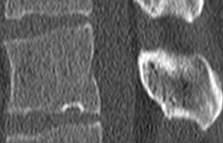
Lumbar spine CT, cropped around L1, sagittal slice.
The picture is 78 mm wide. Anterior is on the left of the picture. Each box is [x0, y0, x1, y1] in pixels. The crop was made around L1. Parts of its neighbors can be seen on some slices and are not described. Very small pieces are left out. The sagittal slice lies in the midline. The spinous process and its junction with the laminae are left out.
The vertebral body of L1 is at box [3, 22, 102, 116].
Of L1, the slice shows the vertebral body. The body is about 28 mm high at the front, 27 mm centrally and 32 mm at the back.